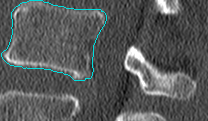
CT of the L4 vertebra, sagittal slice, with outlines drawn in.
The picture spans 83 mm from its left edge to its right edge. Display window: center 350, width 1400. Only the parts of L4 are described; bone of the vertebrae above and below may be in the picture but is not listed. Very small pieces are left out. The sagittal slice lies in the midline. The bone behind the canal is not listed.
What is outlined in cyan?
The vertebral body of L4.